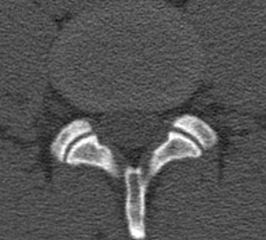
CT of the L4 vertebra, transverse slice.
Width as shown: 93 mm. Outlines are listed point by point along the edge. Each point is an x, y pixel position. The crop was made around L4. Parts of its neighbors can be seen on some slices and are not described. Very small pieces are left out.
Position of the right lamina of L4: outline 98,140 111,148 116,165 120,170 122,172 126,167 133,167 133,175 116,177 98,168 84,165 94,151.
Position of the left lamina of L4: outline 167,138 182,159 168,164 156,174 133,175 133,167 148,168 153,150.
Position of the right inferior articular process of L4: outline 93,133 99,139 89,159 78,167 68,165 65,159 70,146 79,138.
Left inferior articular process of L4: outline 171,130 179,131 194,139 202,149 201,157 182,159 168,141 167,133.
Position of the spinous process of L4: outline 124,175 152,175 146,194 146,237 144,239 133,239 129,235 124,211 124,181 118,176.
Parts of L4 on this slice: both laminae, both inferior articular processes and the spinous process.